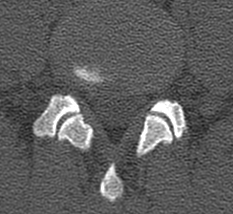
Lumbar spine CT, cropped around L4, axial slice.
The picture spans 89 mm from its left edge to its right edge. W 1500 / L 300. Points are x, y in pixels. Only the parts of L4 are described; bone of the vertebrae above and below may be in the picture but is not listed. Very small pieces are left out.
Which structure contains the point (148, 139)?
The left lamina of L4.
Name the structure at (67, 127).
The right inferior articular process of L4.
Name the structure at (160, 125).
The left inferior articular process of L4.
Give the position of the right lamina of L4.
(81, 138).